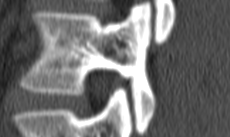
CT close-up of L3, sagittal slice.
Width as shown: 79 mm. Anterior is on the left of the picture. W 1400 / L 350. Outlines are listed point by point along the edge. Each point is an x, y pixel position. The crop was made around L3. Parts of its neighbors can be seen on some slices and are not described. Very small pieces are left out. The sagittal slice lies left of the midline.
The slice cuts L3 through the vertebral body, the left pedicle, the left superior articular process, the left lamina and pars region and the left inferior articular process.
The vertebral body of L3 is at outline 39,11 98,17 101,25 91,46 91,72 84,95 42,95 19,86 19,77 41,52 32,20.
Left pedicle of L3: outline 109,22 119,22 120,25 117,70 116,72 101,69 91,71 90,54 93,37 99,25.
The left superior articular process of L3 is at outline 139,1 150,1 153,7 151,44 129,41 121,25.
The left lamina and pars region of L3 is at outline 119,22 122,22 124,32 130,40 134,40 136,43 150,43 147,73 153,96 142,92 131,93 129,80 116,72 119,58.
The left inferior articular process of L3 is at outline 132,92 143,92 155,97 155,114 146,133 139,134 135,131.